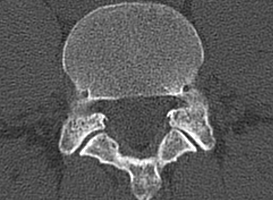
Lumbar spine CT, cropped around L5, axial slice.
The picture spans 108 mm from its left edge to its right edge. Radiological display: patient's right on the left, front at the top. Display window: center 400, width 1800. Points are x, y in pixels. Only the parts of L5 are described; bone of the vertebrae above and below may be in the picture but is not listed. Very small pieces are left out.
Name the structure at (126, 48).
The vertebral body of L5.
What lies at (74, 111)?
The right lamina and pars region of L5.
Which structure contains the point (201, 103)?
The left lamina and pars region of L5.
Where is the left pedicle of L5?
(191, 90).